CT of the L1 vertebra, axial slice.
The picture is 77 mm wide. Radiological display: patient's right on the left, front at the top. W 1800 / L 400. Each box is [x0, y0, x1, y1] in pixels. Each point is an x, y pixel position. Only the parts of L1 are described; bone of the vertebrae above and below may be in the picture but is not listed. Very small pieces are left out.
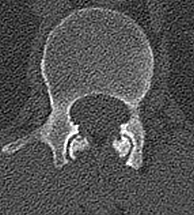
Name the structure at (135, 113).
The left pedicle of L1.
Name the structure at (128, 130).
The left superior articular process of L1.
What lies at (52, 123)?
The right lamina and pars region of L1.
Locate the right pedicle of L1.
Box [49, 105, 72, 117].